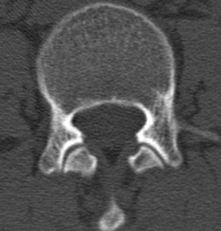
CT close-up of L4, axial slice.
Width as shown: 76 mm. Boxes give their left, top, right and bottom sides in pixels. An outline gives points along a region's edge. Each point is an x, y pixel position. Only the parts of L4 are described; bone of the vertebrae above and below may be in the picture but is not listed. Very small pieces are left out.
The vertebral body of L4 is at box left=35, top=0, right=177, bottom=113.
Position of the right pedicle of L4: box left=49, top=106, right=77, bottom=129.
Position of the left pedicle of L4: box left=138, top=90, right=179, bottom=125.
The left transverse process of L4 is at box left=178, top=121, right=220, bottom=142.
Right superior articular process of L4: box left=37, top=127, right=85, bottom=175.
The left superior articular process of L4 is at box left=136, top=124, right=184, bottom=169.
Right lamina and pars region of L4: outline (57, 128) (69, 128) (58, 133) (47, 143) (49, 130).
Position of the left lamina and pars region of L4: outline (144, 123) (178, 125) (178, 127) (180, 128) (178, 136) (178, 146) (163, 129) (156, 126).
Of L4, the slice shows the vertebral body, both pedicles, the left transverse process, both superior articular processes and both laminae with the pars regions. On this slice the pedicles lie about 24 mm apart.